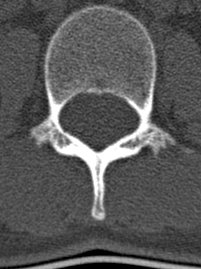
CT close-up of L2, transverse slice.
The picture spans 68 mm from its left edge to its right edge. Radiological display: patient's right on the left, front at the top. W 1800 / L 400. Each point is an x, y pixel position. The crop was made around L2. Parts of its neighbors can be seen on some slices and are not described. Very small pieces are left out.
The slice cuts L2 through the vertebral body, both pedicles, the left transverse process, both laminae with the pars regions and the spinous process. On this slice the pedicles lie about 25 mm apart.
Vertebral body of L2: (101, 50).
Right pedicle of L2: (53, 117).
Left pedicle of L2: (144, 114).
Position of the left transverse process of L2: (187, 150).
Right lamina and pars region of L2: (65, 144).
Left lamina and pars region of L2: (128, 146).
Spinous process of L2: (97, 173).